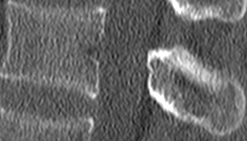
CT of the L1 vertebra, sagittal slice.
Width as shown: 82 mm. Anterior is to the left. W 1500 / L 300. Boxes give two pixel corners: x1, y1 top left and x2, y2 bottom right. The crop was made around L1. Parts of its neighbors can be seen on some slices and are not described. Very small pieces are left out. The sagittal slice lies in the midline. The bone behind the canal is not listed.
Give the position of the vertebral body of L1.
Box x1=0 y1=0 x2=108 y2=101.
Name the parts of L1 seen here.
The vertebral body.
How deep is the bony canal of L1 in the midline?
The bony canal measures about 16 mm from front to back in the midline.